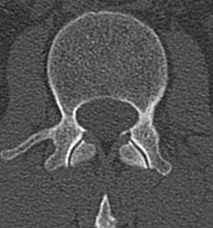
Lumbar spine CT, cropped around L2, axial slice.
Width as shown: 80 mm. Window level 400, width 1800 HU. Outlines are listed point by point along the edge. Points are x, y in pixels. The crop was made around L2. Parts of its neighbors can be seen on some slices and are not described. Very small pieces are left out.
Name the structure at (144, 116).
The left pedicle of L2.
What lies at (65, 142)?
The right superior articular process of L2.
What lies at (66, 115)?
The right pedicle of L2.
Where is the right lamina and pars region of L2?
Outline 75,120 78,122 77,124 73,124 66,131 59,134 56,137 55,139 55,146 49,140 50,136 50,130 49,127 59,121 74,121.
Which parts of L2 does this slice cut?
The vertebral body, both pedicles, the right transverse process, both superior articular processes and both laminae with the pars regions.